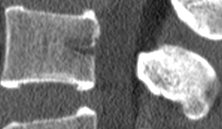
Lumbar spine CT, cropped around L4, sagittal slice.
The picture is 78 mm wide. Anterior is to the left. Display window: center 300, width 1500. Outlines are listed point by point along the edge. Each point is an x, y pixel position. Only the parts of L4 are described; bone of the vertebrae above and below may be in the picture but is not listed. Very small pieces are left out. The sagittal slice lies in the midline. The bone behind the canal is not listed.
Parts of L4 on this slice: the vertebral body. Midline anteroposterior diameter of the bony canal: about 15 mm.
Position of the vertebral body of L4: outline 16,5 58,14 97,13 101,34 93,50 93,89 79,91 68,83 53,82 12,91 0,86 4,9.